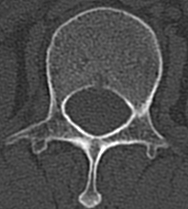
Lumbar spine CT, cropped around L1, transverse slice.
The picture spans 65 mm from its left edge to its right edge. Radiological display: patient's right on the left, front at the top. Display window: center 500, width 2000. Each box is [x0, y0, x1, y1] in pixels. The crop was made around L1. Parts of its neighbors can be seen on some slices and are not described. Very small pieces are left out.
Of L1, the slice shows the vertebral body, both pedicles, both transverse processes, both laminae with the pars regions and the spinous process. Widths on this slice: right pedicle about 6 mm, left pedicle about 7 mm.
The vertebral body of L1 is at box [45, 6, 164, 107].
Position of the right pedicle of L1: box [46, 95, 68, 117].
Left pedicle of L1: box [128, 106, 153, 125].
The right transverse process of L1 is at box [4, 124, 35, 146].
Left transverse process of L1: box [157, 131, 176, 150].
Right lamina and pars region of L1: box [31, 116, 96, 155].
Position of the left lamina and pars region of L1: box [96, 120, 159, 158].
Spinous process of L1: box [77, 150, 106, 208].